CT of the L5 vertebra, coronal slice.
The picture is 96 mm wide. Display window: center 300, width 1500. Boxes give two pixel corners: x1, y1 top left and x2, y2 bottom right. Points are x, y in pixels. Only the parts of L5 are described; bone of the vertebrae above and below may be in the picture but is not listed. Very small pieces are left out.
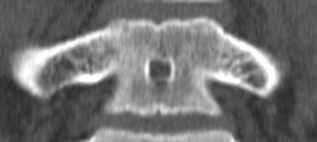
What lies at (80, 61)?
The right pedicle of L5.
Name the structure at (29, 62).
The right transverse process of L5.
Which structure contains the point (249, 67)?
The left pedicle of L5.
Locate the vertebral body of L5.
Box x1=97 y1=16 x2=229 y2=117.
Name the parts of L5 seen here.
The vertebral body, both pedicles and the right transverse process.